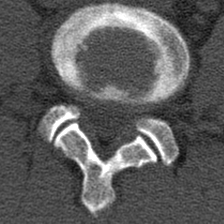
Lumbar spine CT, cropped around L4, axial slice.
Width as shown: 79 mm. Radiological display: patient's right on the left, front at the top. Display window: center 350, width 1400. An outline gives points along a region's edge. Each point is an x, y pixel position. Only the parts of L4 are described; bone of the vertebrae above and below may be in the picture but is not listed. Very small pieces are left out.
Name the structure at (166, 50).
The vertebral body of L4.
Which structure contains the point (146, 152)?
The left inferior articular process of L4.
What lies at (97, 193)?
The spinous process of L4.
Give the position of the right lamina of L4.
Outline (81, 131) (88, 136) (95, 151) (104, 161) (102, 171) (83, 174) (72, 160) (65, 157) (62, 150) (68, 147).